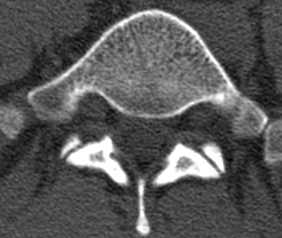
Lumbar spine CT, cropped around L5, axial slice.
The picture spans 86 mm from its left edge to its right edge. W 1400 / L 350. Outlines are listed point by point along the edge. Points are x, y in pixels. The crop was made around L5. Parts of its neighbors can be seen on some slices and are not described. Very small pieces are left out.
Findings: Parts of L5 on this slice: the vertebral body, both pedicles, both laminae with the pars regions, both inferior articular processes and the spinous process.
Position of the vertebral body of L5: outline (146, 8) (167, 8) (196, 27) (236, 87) (174, 119) (136, 120) (61, 73) (117, 19).
Position of the right pedicle of L5: outline (59, 72) (69, 74) (94, 93) (84, 95) (76, 106) (43, 102) (38, 85).
Left pedicle of L5: outline (235, 87) (257, 101) (263, 109) (226, 115) (210, 105) (210, 101) (217, 96).
Right lamina and pars region of L5: outline (104, 135) (112, 136) (114, 143) (112, 154) (122, 161) (127, 171) (126, 188) (96, 170) (82, 170) (82, 162) (93, 146) (91, 142).
The left lamina and pars region of L5 is at outline (175, 143) (192, 144) (196, 150) (196, 171) (176, 185) (158, 188) (152, 178) (165, 164) (165, 154).
Position of the right inferior articular process of L5: outline (87, 143) (94, 146) (82, 163) (82, 170) (64, 163) (64, 157) (69, 151).
Position of the left inferior articular process of L5: outline (196, 151) (215, 165) (220, 172) (219, 180) (206, 180) (195, 172).
Position of the spinous process of L5: outline (135, 191) (146, 193) (146, 207) (152, 227) (149, 236) (141, 236) (136, 231) (138, 202) (135, 200).